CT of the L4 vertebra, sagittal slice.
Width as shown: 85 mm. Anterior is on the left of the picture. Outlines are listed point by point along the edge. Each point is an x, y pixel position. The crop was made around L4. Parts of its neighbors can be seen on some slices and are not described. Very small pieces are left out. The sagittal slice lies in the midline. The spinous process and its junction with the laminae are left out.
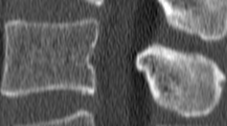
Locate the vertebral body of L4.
Outline 13,17 100,20 93,57 98,94 56,91 3,99 3,23.
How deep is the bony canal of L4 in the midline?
The bony canal measures about 15 mm from front to back in the midline.